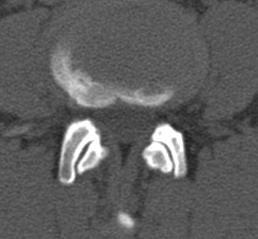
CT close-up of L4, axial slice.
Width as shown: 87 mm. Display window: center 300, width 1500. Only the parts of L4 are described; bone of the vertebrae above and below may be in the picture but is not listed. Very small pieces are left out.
- The slice cuts L4 through the vertebral body, the right transverse process and both superior articular processes.